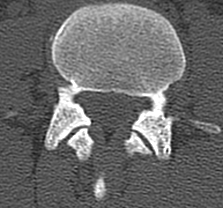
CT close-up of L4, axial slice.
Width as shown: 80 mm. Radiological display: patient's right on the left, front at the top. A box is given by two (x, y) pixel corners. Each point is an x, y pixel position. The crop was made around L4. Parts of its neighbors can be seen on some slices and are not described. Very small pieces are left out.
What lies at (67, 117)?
The right superior articular process of L4.
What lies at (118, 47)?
The vertebral body of L4.
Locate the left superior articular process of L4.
Box (132, 110)-(171, 159).
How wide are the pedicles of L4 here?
On this slice the right pedicle is about 6 mm wide and the left pedicle about 6 mm.